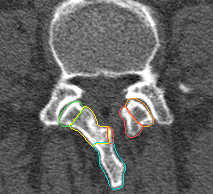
Lumbar spine CT, cropped around L4, axial slice, with regions outlined in color.
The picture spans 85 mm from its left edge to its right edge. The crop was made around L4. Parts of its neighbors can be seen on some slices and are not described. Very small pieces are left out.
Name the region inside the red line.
The left lamina of L4.
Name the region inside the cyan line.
The spinous process of L4.
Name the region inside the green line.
The right inferior articular process of L4.
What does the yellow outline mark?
The right lamina of L4.
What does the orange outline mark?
The left inferior articular process of L4.